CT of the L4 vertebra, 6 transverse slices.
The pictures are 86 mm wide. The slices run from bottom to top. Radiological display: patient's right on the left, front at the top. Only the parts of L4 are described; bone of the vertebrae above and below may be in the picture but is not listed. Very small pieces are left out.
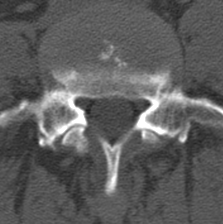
Image 1, axial, parts of L4: both inferior articular processes.
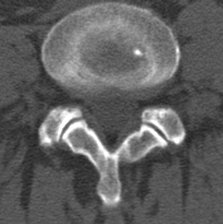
Image 2, axial, parts of L4: the vertebral body, both laminae, both inferior articular processes and the spinous process.
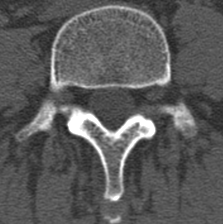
Image 3, axial, parts of L4: the vertebral body, the right pedicle, the right transverse process, the right lamina and pars region, the left lamina and the spinous process.
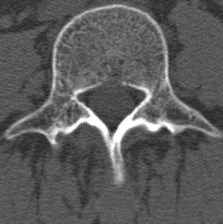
Image 4, axial, parts of L4: the vertebral body, both pedicles, both transverse processes, both laminae with the pars regions and the spinous process.
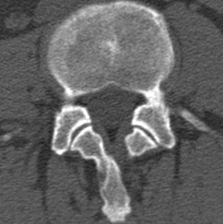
Image 5, axial, parts of L4: the vertebral body, both pedicles, the left transverse process and both superior articular processes.
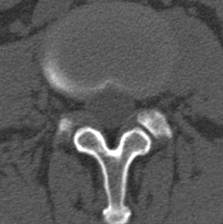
Image 6, axial, parts of L4: both superior articular processes.
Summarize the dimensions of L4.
On image 4 the right pedicle is about 11 mm wide and the left pedicle about 11 mm. The interpedicular distance on image 4 is about 24 mm. The bony canal measures about 16 mm from front to back in the midline. The body is about 46 mm wide and 30 mm deep at mid-height.